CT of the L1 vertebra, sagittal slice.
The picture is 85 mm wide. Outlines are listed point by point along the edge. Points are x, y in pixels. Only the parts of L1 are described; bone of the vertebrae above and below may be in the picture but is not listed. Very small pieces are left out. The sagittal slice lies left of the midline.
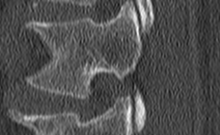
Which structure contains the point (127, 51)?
The left lamina and pars region of L1.
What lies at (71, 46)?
The vertebral body of L1.
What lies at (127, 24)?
The left superior articular process of L1.
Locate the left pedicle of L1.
Outline 106,22 113,22 116,29 114,74 99,73 95,64 101,30.